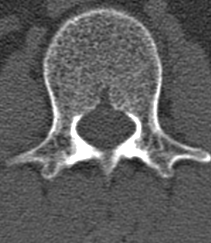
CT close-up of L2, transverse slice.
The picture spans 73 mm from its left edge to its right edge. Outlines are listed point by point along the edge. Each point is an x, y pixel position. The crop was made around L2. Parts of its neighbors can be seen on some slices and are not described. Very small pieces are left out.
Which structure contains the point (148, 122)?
The left pedicle of L2.
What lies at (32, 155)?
The right transverse process of L2.
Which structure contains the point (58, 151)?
The right lamina and pars region of L2.
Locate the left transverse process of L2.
Outline (171, 139) (208, 151) (210, 154) (210, 162) (175, 161) (172, 155).
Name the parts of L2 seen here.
The vertebral body, both pedicles, both transverse processes, both laminae with the pars regions and the spinous process.
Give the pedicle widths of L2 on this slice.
On this slice the right pedicle is about 8 mm wide and the left pedicle about 8 mm.